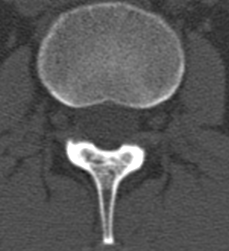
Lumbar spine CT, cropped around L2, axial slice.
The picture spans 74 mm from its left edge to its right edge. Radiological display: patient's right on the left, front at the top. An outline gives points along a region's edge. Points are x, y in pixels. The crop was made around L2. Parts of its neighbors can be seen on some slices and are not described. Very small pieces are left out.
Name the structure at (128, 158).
The left lamina of L2.
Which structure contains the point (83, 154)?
The right lamina of L2.
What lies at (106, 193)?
The spinous process of L2.
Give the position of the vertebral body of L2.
Outline 100,0 160,13 181,36 188,70 168,103 76,111 40,85 33,58 51,19.